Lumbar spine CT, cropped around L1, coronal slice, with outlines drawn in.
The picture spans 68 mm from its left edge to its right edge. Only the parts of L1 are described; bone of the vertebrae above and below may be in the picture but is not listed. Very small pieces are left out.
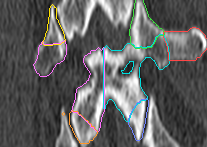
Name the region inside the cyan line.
The left lamina and pars region of L1.
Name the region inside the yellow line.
The right superior articular process of L1.
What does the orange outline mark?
The right inferior articular process of L1.
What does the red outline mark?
The left transverse process of L1.
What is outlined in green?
The left superior articular process of L1.
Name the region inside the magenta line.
The right lamina and pars region of L1.
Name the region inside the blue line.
The left inferior articular process of L1.